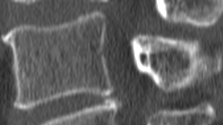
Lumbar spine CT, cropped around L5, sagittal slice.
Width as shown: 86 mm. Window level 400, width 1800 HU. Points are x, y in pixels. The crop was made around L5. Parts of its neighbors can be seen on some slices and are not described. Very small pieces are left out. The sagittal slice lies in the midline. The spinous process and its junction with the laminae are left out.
- The slice cuts L5 through the vertebral body.
- Body height: about 34 mm anterior, 29 mm central, 33 mm posterior.
Vertebral body of L5: (49, 62).